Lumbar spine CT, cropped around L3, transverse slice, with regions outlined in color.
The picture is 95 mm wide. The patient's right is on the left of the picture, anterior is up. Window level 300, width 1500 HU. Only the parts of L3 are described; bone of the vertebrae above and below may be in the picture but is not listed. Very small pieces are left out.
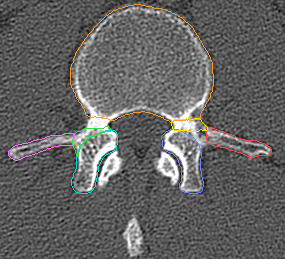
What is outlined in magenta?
The right transverse process of L3.
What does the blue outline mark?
The left superior articular process of L3.
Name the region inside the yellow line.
The left pedicle of L3.
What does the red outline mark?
The left transverse process of L3.
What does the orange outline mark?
The vertebral body of L3.
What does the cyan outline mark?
The right superior articular process of L3.
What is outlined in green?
The right lamina and pars region of L3.